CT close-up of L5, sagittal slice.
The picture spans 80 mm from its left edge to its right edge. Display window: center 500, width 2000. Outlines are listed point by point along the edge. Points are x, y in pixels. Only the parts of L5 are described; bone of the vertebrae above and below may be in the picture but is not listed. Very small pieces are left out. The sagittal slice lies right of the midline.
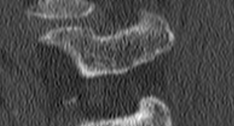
The vertebral body of L5 is at outline (55, 25) (86, 27) (98, 33) (99, 36) (93, 38) (95, 41) (92, 44) (90, 64) (85, 77) (80, 75) (74, 58) (64, 48) (46, 46) (35, 41) (41, 36) (43, 31).
Position of the right pedicle of L5: outline (121, 29) (126, 29) (123, 36) (125, 73) (108, 74) (99, 79) (85, 77) (93, 37) (115, 34).
Right superior articular process of L5: outline (139, 12) (166, 17) (170, 29) (175, 32) (175, 46) (168, 49) (145, 48) (126, 28) (132, 24).
The right lamina and pars region of L5 is at outline (126, 28) (146, 48) (167, 49) (150, 64) (139, 65) (137, 69) (131, 69) (125, 73) (123, 35).
Parts of L5 on this slice: the vertebral body, the right pedicle, the right superior articular process and the right lamina and pars region.